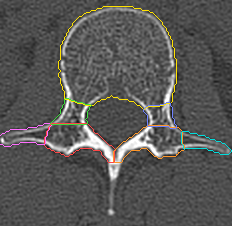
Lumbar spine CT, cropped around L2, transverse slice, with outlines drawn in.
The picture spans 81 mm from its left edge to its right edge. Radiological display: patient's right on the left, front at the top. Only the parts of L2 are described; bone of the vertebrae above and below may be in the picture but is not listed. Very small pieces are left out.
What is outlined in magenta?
The right transverse process of L2.
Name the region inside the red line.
The right lamina and pars region of L2.
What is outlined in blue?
The left pedicle of L2.
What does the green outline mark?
The right pedicle of L2.
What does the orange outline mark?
The left lamina and pars region of L2.
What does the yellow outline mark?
The vertebral body of L2.
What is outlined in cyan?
The left transverse process of L2.